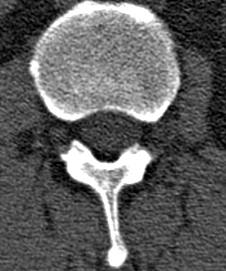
Lumbar spine CT, cropped around L1, axial slice.
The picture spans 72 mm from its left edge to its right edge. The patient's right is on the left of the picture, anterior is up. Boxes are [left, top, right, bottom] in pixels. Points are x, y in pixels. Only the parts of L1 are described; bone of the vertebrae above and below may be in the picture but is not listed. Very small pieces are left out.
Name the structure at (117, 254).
The spinous process of L1.
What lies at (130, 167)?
The left lamina of L1.
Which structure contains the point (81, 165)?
The right lamina of L1.
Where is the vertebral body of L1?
Box [27, 0, 180, 122].
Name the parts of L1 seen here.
The vertebral body, both laminae and the spinous process.